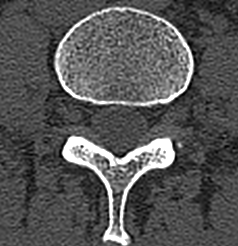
CT close-up of L4, transverse slice.
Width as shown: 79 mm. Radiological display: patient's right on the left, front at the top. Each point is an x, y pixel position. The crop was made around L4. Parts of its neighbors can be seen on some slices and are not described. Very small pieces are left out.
{"vertebral body of L4": "(125, 56)", "right lamina of L4": "(77, 150)", "left lamina of L4": "(158, 154)", "spinous process of L4": "(117, 189)"}
Parts of L4 on this slice: the vertebral body, both laminae and the spinous process.